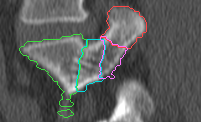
Lumbar spine CT, cropped around L5, sagittal slice, with colored outlines.
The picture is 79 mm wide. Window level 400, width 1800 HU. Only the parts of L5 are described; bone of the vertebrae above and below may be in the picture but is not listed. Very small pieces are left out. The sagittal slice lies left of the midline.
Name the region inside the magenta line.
The left lamina and pars region of L5.
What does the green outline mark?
The vertebral body of L5.
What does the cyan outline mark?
The left pedicle of L5.
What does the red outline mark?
The left superior articular process of L5.